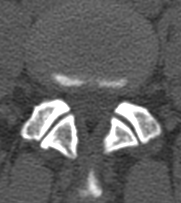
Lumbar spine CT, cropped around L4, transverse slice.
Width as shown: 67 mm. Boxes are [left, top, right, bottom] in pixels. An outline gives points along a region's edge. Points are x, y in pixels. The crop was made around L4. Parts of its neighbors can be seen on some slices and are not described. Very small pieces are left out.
Parts of L4 on this slice: both laminae, both inferior articular processes and the spinous process.
The right lamina of L4 is at box [57, 130, 78, 159].
Position of the left lamina of L4: box [104, 129, 125, 153].
Right inferior articular process of L4: box [41, 115, 77, 150].
Left inferior articular process of L4: box [110, 118, 137, 147].
The spinous process of L4 is at outline 90,173 94,176 95,183 102,193 96,197 94,195 84,195 82,193 83,190 89,189.